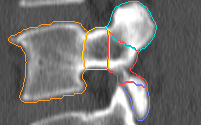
Lumbar spine CT, cropped around L4, sagittal slice, with regions outlined in color.
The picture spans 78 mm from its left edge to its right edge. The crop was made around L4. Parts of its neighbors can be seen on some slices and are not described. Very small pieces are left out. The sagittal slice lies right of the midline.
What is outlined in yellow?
The right pedicle of L4.
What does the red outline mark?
The right lamina and pars region of L4.
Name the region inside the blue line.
The right inferior articular process of L4.
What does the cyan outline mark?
The right superior articular process of L4.
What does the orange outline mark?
The vertebral body of L4.